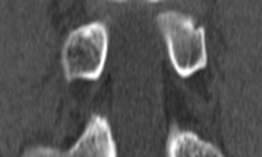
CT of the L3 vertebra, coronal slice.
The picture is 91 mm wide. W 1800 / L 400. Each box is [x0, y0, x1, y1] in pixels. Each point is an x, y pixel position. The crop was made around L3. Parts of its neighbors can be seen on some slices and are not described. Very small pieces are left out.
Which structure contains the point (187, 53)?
The left pedicle of L3.
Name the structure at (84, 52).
The right pedicle of L3.
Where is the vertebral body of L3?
Box [153, 11, 202, 41].
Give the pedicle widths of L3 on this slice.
On this slice the right pedicle is about 16 mm wide and the left pedicle about 14 mm.